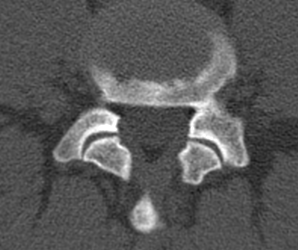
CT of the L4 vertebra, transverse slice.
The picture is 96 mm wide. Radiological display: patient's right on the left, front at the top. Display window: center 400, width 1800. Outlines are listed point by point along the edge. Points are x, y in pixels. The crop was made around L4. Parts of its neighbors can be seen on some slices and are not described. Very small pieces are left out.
The slice cuts L4 through both laminae, both inferior articular processes and the spinous process.
Right lamina of L4: outline (120, 141) (131, 150) (134, 158) (129, 182) (103, 172) (111, 162).
The left lamina of L4 is at outline (184, 148) (191, 166) (204, 177) (199, 186) (186, 185) (180, 180) (177, 153).
Position of the right inferior articular process of L4: outline (110, 135) (118, 135) (121, 140) (111, 163) (104, 171) (81, 160) (91, 140).
The left inferior articular process of L4 is at outline (190, 139) (204, 142) (214, 148) (221, 158) (222, 168) (204, 178) (195, 172) (184, 147).
Spinous process of L4: outline (147, 191) (165, 224) (149, 233) (136, 230) (130, 222) (131, 208).